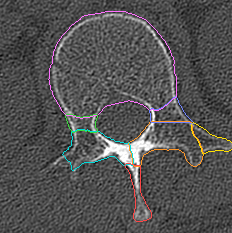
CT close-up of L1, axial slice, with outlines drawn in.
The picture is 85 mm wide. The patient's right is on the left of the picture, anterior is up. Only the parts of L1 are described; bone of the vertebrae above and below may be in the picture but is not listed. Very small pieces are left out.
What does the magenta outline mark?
The vertebral body of L1.
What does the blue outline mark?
The left pedicle of L1.
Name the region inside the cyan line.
The right lamina and pars region of L1.
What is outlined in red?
The spinous process of L1.
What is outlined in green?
The right pedicle of L1.
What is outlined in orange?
The left lamina and pars region of L1.
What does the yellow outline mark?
The left transverse process of L1.